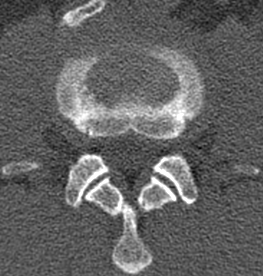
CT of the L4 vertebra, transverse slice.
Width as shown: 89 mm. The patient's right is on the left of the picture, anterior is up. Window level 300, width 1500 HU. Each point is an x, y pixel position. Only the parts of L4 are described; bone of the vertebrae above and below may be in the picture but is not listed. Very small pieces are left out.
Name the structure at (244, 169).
The left transverse process of L4.
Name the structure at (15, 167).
The right transverse process of L4.
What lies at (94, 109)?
The vertebral body of L4.
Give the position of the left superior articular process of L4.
(176, 169).